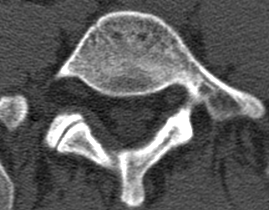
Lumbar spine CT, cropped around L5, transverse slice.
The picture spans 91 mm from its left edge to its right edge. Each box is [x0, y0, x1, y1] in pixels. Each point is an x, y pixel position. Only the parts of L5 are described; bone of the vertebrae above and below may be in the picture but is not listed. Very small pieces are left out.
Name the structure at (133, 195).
The spinous process of L5.
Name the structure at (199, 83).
The left pedicle of L5.
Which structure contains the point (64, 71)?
The right pedicle of L5.
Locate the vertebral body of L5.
Box [64, 11, 197, 98].
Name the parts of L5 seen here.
The vertebral body, both pedicles, the left transverse process, both laminae with the pars regions, the right inferior articular process and the spinous process.